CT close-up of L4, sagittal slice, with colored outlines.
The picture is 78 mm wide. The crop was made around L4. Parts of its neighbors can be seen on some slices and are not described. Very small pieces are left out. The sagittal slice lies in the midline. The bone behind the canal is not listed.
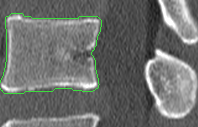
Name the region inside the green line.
The vertebral body of L4.